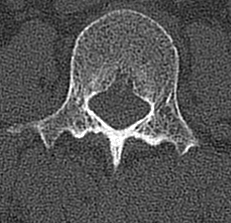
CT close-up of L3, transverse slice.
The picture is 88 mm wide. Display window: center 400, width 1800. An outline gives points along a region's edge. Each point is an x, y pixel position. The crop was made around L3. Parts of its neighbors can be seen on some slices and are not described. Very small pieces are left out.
Findings: Of L3, the slice shows the vertebral body, both pedicles, both transverse processes, both laminae with the pars regions and the spinous process. Widths on this slice: right pedicle about 9 mm, left pedicle about 12 mm.
Position of the vertebral body of L3: outline (116, 7) (149, 13) (172, 34) (180, 52) (178, 93) (141, 101) (128, 92) (95, 96) (68, 84) (77, 33).
Right pedicle of L3: outline (69, 84) (95, 94) (89, 104) (94, 112) (58, 110) (66, 97).
Left pedicle of L3: outline (176, 92) (184, 121) (144, 117) (148, 111) (148, 105) (143, 100) (161, 99).
Right transverse process of L3: outline (46, 117) (48, 118) (41, 133) (30, 129) (18, 134) (6, 132) (11, 125).
Left transverse process of L3: outline (185, 122) (200, 140) (199, 146) (188, 148) (189, 141) (185, 130).
Position of the right lamina and pars region of L3: outline (58, 110) (95, 112) (109, 124) (119, 129) (117, 151) (110, 152) (108, 141) (100, 134) (89, 134) (80, 140) (68, 133) (64, 133) (55, 145) (47, 149) (40, 138) (40, 133) (48, 117).
Position of the left lamina and pars region of L3: outline (143, 117) (185, 121) (189, 140) (187, 153) (183, 156) (178, 155) (174, 147) (168, 143) (153, 147) (134, 138) (126, 142) (122, 151) (117, 151) (119, 129).
Spinous process of L3: outline (116, 151) (122, 151) (122, 159) (119, 167) (113, 172) (111, 152).